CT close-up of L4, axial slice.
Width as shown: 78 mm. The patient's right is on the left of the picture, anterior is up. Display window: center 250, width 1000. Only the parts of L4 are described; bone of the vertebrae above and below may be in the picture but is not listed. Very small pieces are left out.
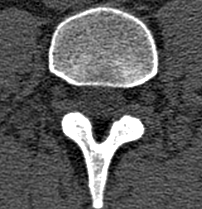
Parts of L4 on this slice: the vertebral body, both laminae and the spinous process.